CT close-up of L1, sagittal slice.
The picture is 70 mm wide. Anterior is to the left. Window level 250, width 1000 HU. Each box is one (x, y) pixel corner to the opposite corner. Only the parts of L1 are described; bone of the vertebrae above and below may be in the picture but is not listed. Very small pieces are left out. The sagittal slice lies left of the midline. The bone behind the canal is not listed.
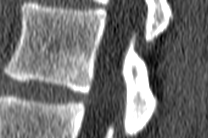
The vertebral body of L1 is at box (4, 1) to (107, 93).
The left inferior articular process of L1 is at box (123, 103) to (140, 136).
Findings: The slice cuts L1 through the vertebral body and the left inferior articular process. The body is about 28 mm high at the front, 26 mm centrally and 30 mm at the back.